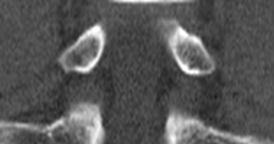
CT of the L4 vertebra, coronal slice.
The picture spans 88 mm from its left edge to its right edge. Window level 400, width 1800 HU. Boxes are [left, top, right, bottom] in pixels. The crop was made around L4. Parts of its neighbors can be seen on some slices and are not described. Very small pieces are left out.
Parts of L4 on this slice: the vertebral body and both pedicles. Widths on this slice: right pedicle about 12 mm, left pedicle about 12 mm.
Position of the vertebral body of L4: box [155, 18, 185, 45].
Position of the right pedicle of L4: box [58, 23, 107, 74].
Left pedicle of L4: box [169, 30, 217, 77].